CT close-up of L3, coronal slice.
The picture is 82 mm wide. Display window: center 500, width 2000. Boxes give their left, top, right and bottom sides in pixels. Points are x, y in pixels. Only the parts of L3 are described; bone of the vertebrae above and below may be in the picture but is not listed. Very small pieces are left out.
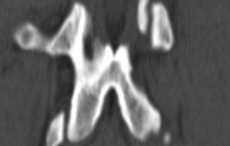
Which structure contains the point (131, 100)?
The left lamina and pars region of L3.
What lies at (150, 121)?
The left inferior articular process of L3.
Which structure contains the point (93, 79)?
The right lamina and pars region of L3.
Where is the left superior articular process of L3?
Box left=150, top=2, right=174, bottom=43.
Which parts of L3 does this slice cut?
The right transverse process, both superior articular processes, both laminae with the pars regions and both inferior articular processes.